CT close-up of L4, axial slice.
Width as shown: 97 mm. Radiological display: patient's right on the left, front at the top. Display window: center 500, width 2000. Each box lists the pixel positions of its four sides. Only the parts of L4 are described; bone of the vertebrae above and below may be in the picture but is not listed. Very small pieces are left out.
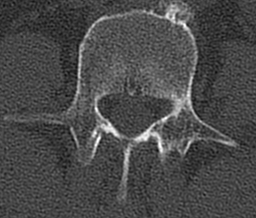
- Parts of L4 on this slice: the vertebral body, both pedicles, both transverse processes, both superior articular processes, both laminae with the pars regions and the spinous process.
- On this slice the right pedicle is about 9 mm wide and the left pedicle about 8 mm.
- On this slice the pedicles lie about 27 mm apart.
The vertebral body of L4 is at box left=75, top=0, right=198, bottom=102.
Right pedicle of L4: box left=69, top=94, right=100, bottom=113.
Left pedicle of L4: box left=159, top=96, right=198, bottom=123.
Position of the right transverse process of L4: box left=3, top=108, right=71, bottom=125.
The left transverse process of L4 is at box left=191, top=118, right=238, bottom=147.
The right superior articular process of L4 is at box left=77, top=142, right=99, bottom=165.
The left superior articular process of L4 is at box left=159, top=151, right=172, bottom=169.
Position of the right lamina and pars region of L4: box left=67, top=112, right=130, bottom=150.
Left lamina and pars region of L4: box left=129, top=120, right=195, bottom=156.
Spinous process of L4: box left=117, top=149, right=131, bottom=202.